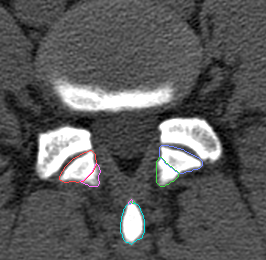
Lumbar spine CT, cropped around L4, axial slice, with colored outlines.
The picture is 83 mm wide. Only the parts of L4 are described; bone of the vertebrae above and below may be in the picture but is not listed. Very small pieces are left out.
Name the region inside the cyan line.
The spinous process of L4.
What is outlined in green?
The left lamina of L4.
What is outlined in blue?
The left inferior articular process of L4.
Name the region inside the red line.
The right inferior articular process of L4.
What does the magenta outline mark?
The right lamina of L4.